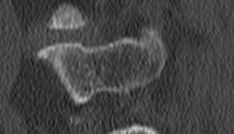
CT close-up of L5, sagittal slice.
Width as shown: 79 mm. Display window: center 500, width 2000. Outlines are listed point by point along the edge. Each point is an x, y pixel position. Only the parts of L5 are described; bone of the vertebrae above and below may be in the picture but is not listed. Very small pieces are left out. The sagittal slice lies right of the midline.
Parts of L5 on this slice: the vertebral body, the right pedicle, the right superior articular process and the right lamina and pars region.
Vertebral body of L5: outline 68,42 81,43 91,50 85,56 85,90 78,106 69,103 60,74 48,62 36,58 37,51 44,46.
Right pedicle of L5: outline 110,43 114,44 113,91 101,91 79,106 87,74 85,55 90,51 86,46.
The right superior articular process of L5 is at outline 145,28 158,31 165,43 167,55 146,55 135,39.
Right lamina and pars region of L5: outline 120,37 135,38 147,55 167,55 158,79 128,94 113,92 113,42.